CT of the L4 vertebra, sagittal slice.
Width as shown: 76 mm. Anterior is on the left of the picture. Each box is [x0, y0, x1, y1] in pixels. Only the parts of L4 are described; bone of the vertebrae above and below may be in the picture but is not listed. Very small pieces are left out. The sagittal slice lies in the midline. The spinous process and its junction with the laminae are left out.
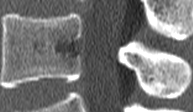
Of L4, the slice shows the vertebral body. Body height: about 30 mm anterior, 24 mm central, 28 mm posterior. The bony canal measures about 14 mm from front to back in the midline.
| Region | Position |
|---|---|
| vertebral body of L4 | box [0, 12, 86, 88] |